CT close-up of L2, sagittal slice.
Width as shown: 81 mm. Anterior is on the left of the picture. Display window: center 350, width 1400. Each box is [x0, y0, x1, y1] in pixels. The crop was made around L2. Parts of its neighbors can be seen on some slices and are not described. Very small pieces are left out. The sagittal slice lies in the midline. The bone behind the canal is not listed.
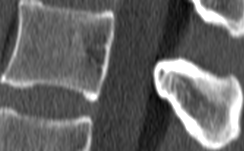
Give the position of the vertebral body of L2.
Box [0, 0, 117, 101].
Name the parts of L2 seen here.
The vertebral body.
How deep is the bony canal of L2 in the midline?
The bony canal measures about 16 mm from front to back in the midline.